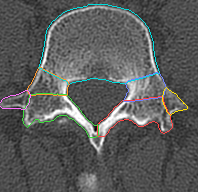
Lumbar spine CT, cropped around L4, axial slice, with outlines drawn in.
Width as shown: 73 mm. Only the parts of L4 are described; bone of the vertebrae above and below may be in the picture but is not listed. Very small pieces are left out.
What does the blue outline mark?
The left pedicle of L4.
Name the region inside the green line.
The right lamina and pars region of L4.
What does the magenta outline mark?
The right transverse process of L4.
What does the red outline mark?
The left lamina and pars region of L4.
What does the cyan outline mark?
The vertebral body of L4.
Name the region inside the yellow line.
The left transverse process of L4.
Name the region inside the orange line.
The right pedicle of L4.